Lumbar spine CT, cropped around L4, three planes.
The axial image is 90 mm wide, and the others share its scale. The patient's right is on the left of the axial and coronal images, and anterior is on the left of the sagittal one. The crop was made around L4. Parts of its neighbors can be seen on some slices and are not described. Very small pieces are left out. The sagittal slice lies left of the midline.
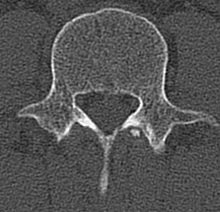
Image 1, axial, parts of L4: the vertebral body, both pedicles, both transverse processes, the left superior articular process, both laminae with the pars regions and the spinous process.
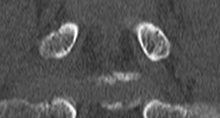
Image 2, coronal, parts of L4: the vertebral body and both pedicles.
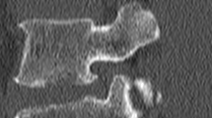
Image 3, sagittal, parts of L4: the vertebral body, the left pedicle, the left superior articular process, the left lamina and pars region and the left inferior articular process.
Summary: On image 1 the right pedicle is about 12 mm wide and the left pedicle about 12 mm. On image 1 the pedicles lie about 26 mm apart. Midline anteroposterior diameter of the bony canal: about 14 mm.